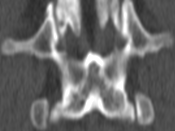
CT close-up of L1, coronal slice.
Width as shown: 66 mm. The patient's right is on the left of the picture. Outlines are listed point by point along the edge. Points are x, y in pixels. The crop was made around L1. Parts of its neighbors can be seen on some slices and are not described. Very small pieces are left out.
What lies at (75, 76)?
The right lamina and pars region of L1.
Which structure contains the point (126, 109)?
The left inferior articular process of L1.
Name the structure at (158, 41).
The left transverse process of L1.
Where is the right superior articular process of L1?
Outline 48,2 52,2 55,6 61,27 61,38 57,43 45,41 39,30.